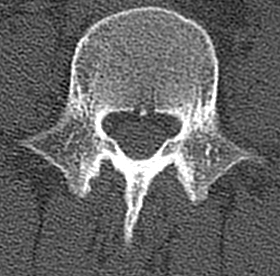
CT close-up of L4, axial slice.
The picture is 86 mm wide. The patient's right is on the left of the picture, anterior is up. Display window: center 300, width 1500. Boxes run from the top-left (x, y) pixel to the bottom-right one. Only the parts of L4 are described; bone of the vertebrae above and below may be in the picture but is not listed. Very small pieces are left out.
Vertebral body of L4: box (67, 5) to (220, 122).
Position of the right pedicle of L4: box (49, 99) to (111, 138).
The left pedicle of L4 is at box (165, 111) to (227, 144).
The right transverse process of L4 is at box (15, 128) to (51, 156).
Left transverse process of L4: box (224, 140) to (262, 164).
Right superior articular process of L4: box (65, 173) to (90, 197).
Position of the left superior articular process of L4: box (187, 175) to (211, 204).
Position of the right lamina and pars region of L4: box (40, 135) to (138, 190).
The left lamina and pars region of L4 is at box (136, 141) to (235, 193).
Spinous process of L4: box (123, 184) to (150, 248).
- Parts of L4 on this slice: the vertebral body, both pedicles, both transverse processes, both superior articular processes, both laminae with the pars regions and the spinous process.
- Widths on this slice: right pedicle about 14 mm, left pedicle about 12 mm.
- The interpedicular distance on this slice is about 23 mm.